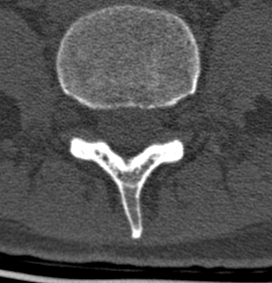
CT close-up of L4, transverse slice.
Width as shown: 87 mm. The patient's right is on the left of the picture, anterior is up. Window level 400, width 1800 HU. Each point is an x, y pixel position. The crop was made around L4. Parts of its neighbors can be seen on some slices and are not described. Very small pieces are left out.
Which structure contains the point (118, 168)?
The right lamina of L4.
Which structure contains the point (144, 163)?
The left lamina of L4.
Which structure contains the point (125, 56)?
The vertebral body of L4.
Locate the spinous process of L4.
(130, 198).
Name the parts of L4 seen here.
The vertebral body, both laminae and the spinous process.